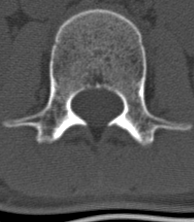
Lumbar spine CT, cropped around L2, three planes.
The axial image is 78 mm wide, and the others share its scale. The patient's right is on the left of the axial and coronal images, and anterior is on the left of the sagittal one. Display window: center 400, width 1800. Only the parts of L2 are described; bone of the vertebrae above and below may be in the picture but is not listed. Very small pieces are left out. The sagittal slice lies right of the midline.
Image 1, axial, parts of L2: the vertebral body, both pedicles, both transverse processes, both superior articular processes and both laminae with the pars regions.
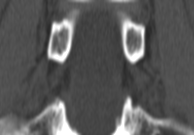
Image 2, coronal, parts of L2: the vertebral body and both pedicles.
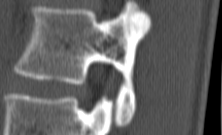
Image 3, sagittal, parts of L2: the vertebral body, the right pedicle, the right superior articular process, the right lamina and pars region and the right inferior articular process.
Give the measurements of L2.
Summary: On image 1 the right pedicle is about 10 mm wide and the left pedicle about 9 mm. The interpedicular distance on image 1 is about 20 mm.